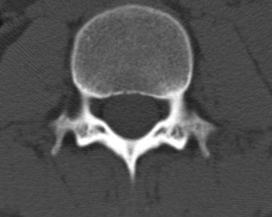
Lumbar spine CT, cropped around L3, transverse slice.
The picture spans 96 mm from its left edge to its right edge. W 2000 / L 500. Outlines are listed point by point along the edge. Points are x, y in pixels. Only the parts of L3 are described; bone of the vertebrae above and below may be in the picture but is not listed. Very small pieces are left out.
Vertebral body of L3: outline 129,2 162,8 185,25 195,52 185,98 89,99 71,83 74,33 94,13.
Position of the right pedicle of L3: outline 81,95 91,98 89,102 89,106 92,113 91,115 78,115 81,103.
Left pedicle of L3: outline 177,97 184,97 188,108 198,117 170,115 166,100.
Right lamina and pars region of L3: outline 92,114 105,120 120,135 131,138 131,158 120,158 100,143 78,147 72,133 66,135 59,154 50,155 55,141 54,122 61,115.
Position of the left lamina and pars region of L3: outline 168,114 199,117 208,123 210,136 206,145 210,156 202,155 198,140 193,136 183,150 177,151 163,144 151,150 138,160 130,159 131,138 142,136.
Spinous process of L3: outline 122,158 137,159 137,171 134,182 130,180.
Findings: The slice cuts L3 through the vertebral body, both pedicles, both laminae with the pars regions and the spinous process. On this slice the left pedicle is about 7 mm wide.